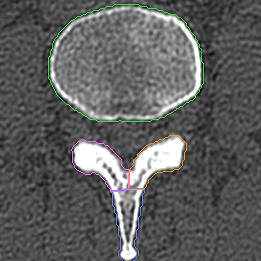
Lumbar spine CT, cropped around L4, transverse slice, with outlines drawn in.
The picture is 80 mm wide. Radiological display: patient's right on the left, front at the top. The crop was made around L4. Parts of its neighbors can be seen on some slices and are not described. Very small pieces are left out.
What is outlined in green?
The vertebral body of L4.
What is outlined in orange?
The left lamina of L4.
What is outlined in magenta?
The right lamina of L4.
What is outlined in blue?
The spinous process of L4.